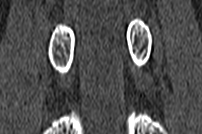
Lumbar spine CT, cropped around L2, coronal slice.
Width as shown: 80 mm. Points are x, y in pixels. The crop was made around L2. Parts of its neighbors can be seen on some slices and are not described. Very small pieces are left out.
The right pedicle of L2 is at (61, 48).
The left pedicle of L2 is at (139, 39).
Parts of L2 on this slice: both pedicles. On this slice the right pedicle is about 11 mm wide and the left pedicle about 11 mm.